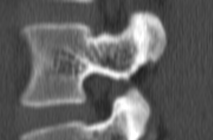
Lumbar spine CT, cropped around L4, sagittal slice.
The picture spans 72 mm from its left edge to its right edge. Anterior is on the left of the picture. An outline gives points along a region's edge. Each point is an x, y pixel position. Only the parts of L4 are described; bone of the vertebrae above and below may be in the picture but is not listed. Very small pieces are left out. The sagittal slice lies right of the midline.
Parts of L4 on this slice: the vertebral body, the right pedicle, the right superior articular process and the right lamina and pars region.
The vertebral body of L4 is at outline (28, 22) (92, 25) (87, 103) (44, 110) (18, 104) (29, 76) (29, 53) (19, 34).
The right pedicle of L4 is at outline (101, 32) (111, 32) (117, 38) (114, 79) (89, 76) (88, 73) (90, 43).
The right superior articular process of L4 is at outline (134, 11) (152, 11) (165, 25) (167, 47) (159, 62) (131, 52) (118, 33).
The right lamina and pars region of L4 is at outline (117, 35) (120, 36) (131, 53) (143, 56) (151, 61) (141, 66) (127, 81) (115, 78).